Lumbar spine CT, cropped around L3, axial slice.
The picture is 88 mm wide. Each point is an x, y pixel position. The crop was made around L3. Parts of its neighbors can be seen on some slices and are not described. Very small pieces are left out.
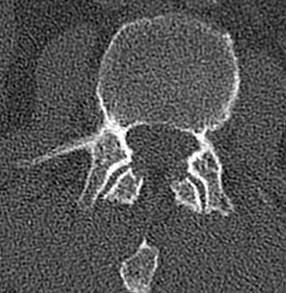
- The slice cuts L3 through the vertebral body, both pedicles, the right transverse process, both superior articular processes and both laminae with the pars regions.
- On this slice the right pedicle is about 9 mm wide.
The vertebral body of L3 is at (172, 70).
The right pedicle of L3 is at (105, 132).
Left pedicle of L3: (205, 144).
The right transverse process of L3 is at (80, 144).
The right superior articular process of L3 is at (98, 176).
Left superior articular process of L3: (200, 165).
Position of the right lamina and pars region of L3: (96, 151).
Position of the left lamina and pars region of L3: (218, 163).